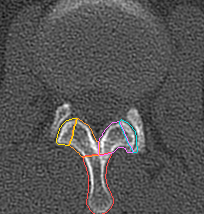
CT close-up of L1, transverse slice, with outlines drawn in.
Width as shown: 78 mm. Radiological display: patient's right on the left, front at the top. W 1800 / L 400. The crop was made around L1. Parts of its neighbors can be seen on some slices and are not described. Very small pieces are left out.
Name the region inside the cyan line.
The left inferior articular process of L1.
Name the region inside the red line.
The spinous process of L1.
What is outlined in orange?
The right lamina of L1.
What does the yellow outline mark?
The right inferior articular process of L1.
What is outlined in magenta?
The left lamina of L1.